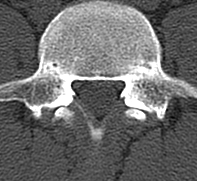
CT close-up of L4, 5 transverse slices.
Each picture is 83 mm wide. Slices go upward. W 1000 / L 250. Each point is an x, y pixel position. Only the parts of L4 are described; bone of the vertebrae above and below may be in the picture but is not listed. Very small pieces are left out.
Image 1, axial, parts of L4: right inferior articular process of L4 at (62, 112); left inferior articular process of L4 at (134, 113).
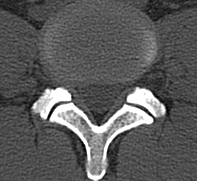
Image 2, axial, parts of L4: vertebral body of L4 at (151, 49); right lamina of L4 at (79, 123); left lamina of L4 at (119, 122); right inferior articular process of L4 at (61, 115); left inferior articular process of L4 at (137, 116); spinous process of L4 at (96, 145).
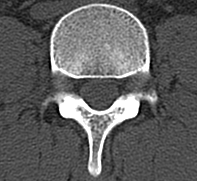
Image 3, axial, parts of L4: vertebral body of L4 at (98, 40); left pedicle of L4 at (151, 91); right lamina of L4 at (73, 107); left lamina and pars region of L4 at (125, 107); spinous process of L4 at (96, 137).
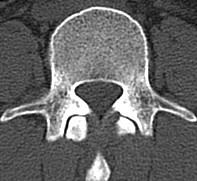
Image 4, axial, parts of L4: vertebral body of L4 at (98, 43); right pedicle of L4 at (58, 88); left pedicle of L4 at (142, 87); right transverse process of L4 at (37, 106); left transverse process of L4 at (162, 104); right superior articular process of L4 at (56, 120); left superior articular process of L4 at (127, 107); right lamina and pars region of L4 at (49, 102); left lamina and pars region of L4 at (149, 102).
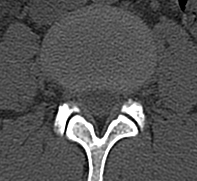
Image 5, axial, parts of L4: right superior articular process of L4 at (65, 110); left superior articular process of L4 at (135, 110).
On image 4 the right pedicle is about 11 mm wide and the left pedicle about 12 mm. On image 4 the pedicles lie about 20 mm apart. Midline anteroposterior diameter of the bony canal: about 13 mm. The body is about 41 mm wide and 31 mm deep at mid-height.